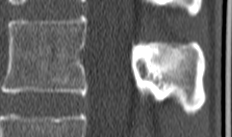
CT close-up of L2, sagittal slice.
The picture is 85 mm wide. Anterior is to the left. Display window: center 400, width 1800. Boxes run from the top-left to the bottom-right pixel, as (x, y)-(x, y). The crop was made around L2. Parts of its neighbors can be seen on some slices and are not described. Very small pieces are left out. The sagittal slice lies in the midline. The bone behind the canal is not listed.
Parts of L2 on this slice: the vertebral body. Body height: about 28 mm anterior, 26 mm central, 30 mm posterior. The bony canal measures about 16 mm from front to back in the midline.
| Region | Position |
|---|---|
| vertebral body of L2 | box (0, 15)-(90, 98) |